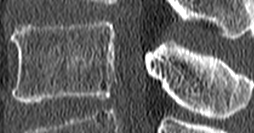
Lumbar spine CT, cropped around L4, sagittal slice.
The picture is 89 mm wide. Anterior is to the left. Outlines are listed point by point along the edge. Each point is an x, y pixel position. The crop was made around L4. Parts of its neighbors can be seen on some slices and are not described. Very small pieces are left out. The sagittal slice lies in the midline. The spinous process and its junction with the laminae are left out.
Vertebral body of L4: outline (98, 20) (109, 20) (115, 27) (116, 81) (107, 100) (60, 97) (41, 104) (12, 100) (17, 53) (10, 35) (15, 27).
Of L4, the slice shows the vertebral body. Body height: about 28 mm anterior, 26 mm central, 28 mm posterior. Midline anteroposterior diameter of the bony canal: about 11 mm.